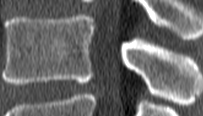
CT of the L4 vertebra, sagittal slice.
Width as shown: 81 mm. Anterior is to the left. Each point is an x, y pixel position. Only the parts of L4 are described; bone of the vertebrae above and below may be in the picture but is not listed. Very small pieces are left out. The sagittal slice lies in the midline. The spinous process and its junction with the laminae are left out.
Of L4, the slice shows the vertebral body. Body height: about 28 mm anterior, 24 mm central, 29 mm posterior. The bony canal measures about 12 mm from front to back in the midline.
Position of the vertebral body of L4: (37, 50).